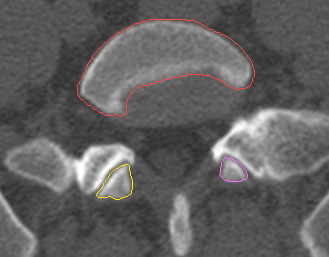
Lumbar spine CT, cropped around L5, transverse slice, with colored outlines.
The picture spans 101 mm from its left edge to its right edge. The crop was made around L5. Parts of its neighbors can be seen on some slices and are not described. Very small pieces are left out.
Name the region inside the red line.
The vertebral body of L5.
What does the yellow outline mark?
The right inferior articular process of L5.
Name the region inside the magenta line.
The left inferior articular process of L5.